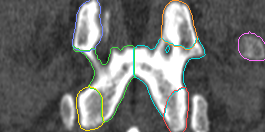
CT of the L4 vertebra, coronal slice, with regions outlined in color.
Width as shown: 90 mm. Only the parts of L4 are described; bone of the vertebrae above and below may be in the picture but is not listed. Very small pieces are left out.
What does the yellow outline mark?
The right inferior articular process of L4.
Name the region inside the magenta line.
The left transverse process of L4.
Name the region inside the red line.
The left inferior articular process of L4.
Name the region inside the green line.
The right lamina and pars region of L4.
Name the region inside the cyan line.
The left lamina and pars region of L4.
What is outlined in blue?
The right superior articular process of L4.
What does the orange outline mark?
The left superior articular process of L4.